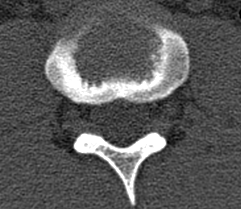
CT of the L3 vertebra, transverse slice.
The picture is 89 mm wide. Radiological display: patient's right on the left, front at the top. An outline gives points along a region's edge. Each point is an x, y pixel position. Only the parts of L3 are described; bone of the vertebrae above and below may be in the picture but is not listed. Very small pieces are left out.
Findings: Parts of L3 on this slice: the vertebral body, both laminae and the spinous process.
Vertebral body of L3: outline 146,23 176,30 189,48 189,77 166,99 146,104 123,100 80,104 62,95 46,79 45,62 51,44 81,27 87,28 80,38 82,48 76,58 84,78 97,82 107,72 142,77 150,70 140,69 140,43 148,46 154,37.
Right lamina of L3: outline 84,132 100,134 112,144 124,148 126,162 76,153 72,146 75,138.
Position of the left lamina of L3: outline 149,132 158,132 166,138 165,149 144,161 126,162 124,148.
Spinous process of L3: outline 103,158 112,158 121,162 142,161 136,179 136,204 133,206 125,195 120,179.